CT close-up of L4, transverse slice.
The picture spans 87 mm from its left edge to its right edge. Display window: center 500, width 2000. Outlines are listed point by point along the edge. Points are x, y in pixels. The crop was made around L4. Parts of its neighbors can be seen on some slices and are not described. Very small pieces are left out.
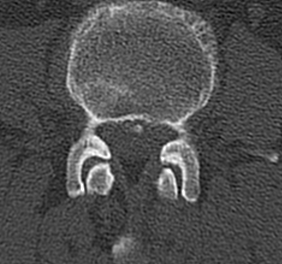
The vertebral body of L4 is at outline (102, 0) (163, 0) (199, 13) (217, 41) (211, 102) (189, 121) (138, 134) (129, 129) (135, 123) (106, 124) (70, 100) (60, 81) (70, 31).
Position of the right pedicle of L4: outline (85, 112) (96, 115) (106, 123) (97, 128) (97, 136) (82, 135) (86, 121).
The left pedicle of L4 is at outline (184, 121) (188, 121) (191, 137) (179, 136) (170, 127).
Position of the left transverse process of L4: outline (244, 148) (263, 148) (264, 150) (276, 152) (279, 159) (276, 162) (271, 162) (262, 157) (251, 155) (243, 151).
Right superior articular process of L4: outline (84, 136) (102, 138) (111, 150) (111, 158) (93, 158) (85, 164) (84, 194) (73, 198) (65, 188) (65, 163) (71, 145).
The left superior articular process of L4 is at outline (178, 136) (194, 146) (200, 160) (201, 194) (195, 204) (182, 198) (179, 170) (160, 161) (160, 148).
Of L4, the slice shows the vertebral body, both pedicles, the left transverse process and both superior articular processes.